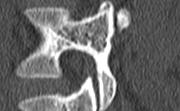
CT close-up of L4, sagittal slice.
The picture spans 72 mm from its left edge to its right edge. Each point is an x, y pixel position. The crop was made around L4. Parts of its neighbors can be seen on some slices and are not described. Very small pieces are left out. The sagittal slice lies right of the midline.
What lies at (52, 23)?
The vertebral body of L4.
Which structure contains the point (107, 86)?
The right inferior articular process of L4.
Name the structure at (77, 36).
The right pedicle of L4.
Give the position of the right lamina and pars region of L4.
(100, 47).